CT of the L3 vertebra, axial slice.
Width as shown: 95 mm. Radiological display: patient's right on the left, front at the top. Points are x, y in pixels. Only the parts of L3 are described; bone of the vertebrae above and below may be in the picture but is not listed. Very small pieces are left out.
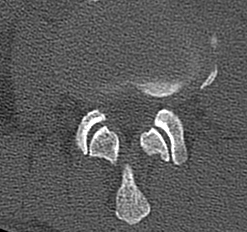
- The slice cuts L3 through both laminae, both inferior articular processes and the spinous process.
The right lamina of L3 is at (111, 151).
The left lamina of L3 is at (144, 142).
Position of the right inferior articular process of L3: (98, 141).
Position of the left inferior articular process of L3: (158, 144).
The spinous process of L3 is at (131, 205).